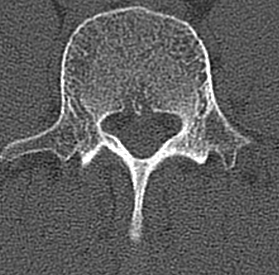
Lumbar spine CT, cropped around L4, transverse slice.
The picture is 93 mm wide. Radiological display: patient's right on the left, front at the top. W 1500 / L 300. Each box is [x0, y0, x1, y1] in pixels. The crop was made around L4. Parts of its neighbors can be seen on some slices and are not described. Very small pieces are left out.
The vertebral body of L4 is at box [59, 5, 214, 118].
The right pedicle of L4 is at box [50, 98, 106, 139].
Position of the left pedicle of L4: box [178, 93, 232, 133].
The right transverse process of L4 is at box [0, 130, 57, 161].
The left transverse process of L4 is at box [225, 130, 251, 146].
The right lamina and pars region of L4 is at box [50, 132, 139, 178].
The left lamina and pars region of L4 is at box [139, 131, 242, 179].
The spinous process of L4 is at box [129, 178, 149, 244].
- Of L4, the slice shows the vertebral body, both pedicles, both transverse processes, both laminae with the pars regions and the spinous process.
- On this slice the right pedicle is about 15 mm wide.